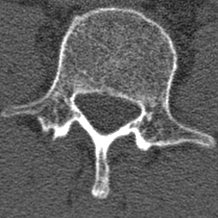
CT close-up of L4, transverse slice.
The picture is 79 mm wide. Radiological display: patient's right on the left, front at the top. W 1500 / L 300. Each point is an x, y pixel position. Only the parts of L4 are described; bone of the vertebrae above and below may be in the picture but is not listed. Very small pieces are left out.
- Parts of L4 on this slice: the vertebral body, both pedicles, both transverse processes, both laminae with the pars regions and the spinous process.
- Widths on this slice: right pedicle about 11 mm, left pedicle about 11 mm.
- On this slice the pedicles lie about 25 mm apart.
Position of the vertebral body of L4: (116, 51).
Position of the right pedicle of L4: (62, 92).
Left pedicle of L4: (157, 108).
The right transverse process of L4 is at (32, 109).
Position of the left transverse process of L4: (183, 134).
Position of the right lamina and pars region of L4: (58, 120).
Left lamina and pars region of L4: (147, 134).
The spinous process of L4 is at (100, 190).